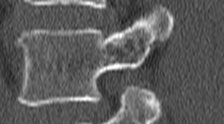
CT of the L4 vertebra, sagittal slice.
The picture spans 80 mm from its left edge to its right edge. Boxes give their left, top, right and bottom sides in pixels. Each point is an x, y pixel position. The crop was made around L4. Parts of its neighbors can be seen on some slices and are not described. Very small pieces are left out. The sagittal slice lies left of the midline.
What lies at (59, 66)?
The vertebral body of L4.
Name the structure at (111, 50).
The left pedicle of L4.
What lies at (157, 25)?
The left superior articular process of L4.
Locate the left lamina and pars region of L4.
Box left=124, top=27, right=152, bottom=70.